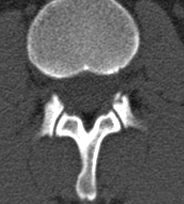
CT close-up of L1, transverse slice.
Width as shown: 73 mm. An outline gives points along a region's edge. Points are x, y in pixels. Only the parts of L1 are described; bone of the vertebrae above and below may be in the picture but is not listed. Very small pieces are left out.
Of L1, the slice shows both laminae, both inferior articular processes and the spinous process.
{"right lamina of L1": "outline 73,115 80,116 84,122 87,130 87,148 79,149 70,138 61,137 69,117", "left lamina of L1": "outline 102,114 107,115 114,133 110,134 103,141 101,147 87,148 87,131 91,129 95,119", "right inferior articular process of L1": "outline 63,114 70,116 61,137 55,135 55,126", "left inferior articular process of L1": "outline 112,110 121,122 121,131 119,133 112,131 107,119 106,114", "spinous process of L1": "outline 95,147 100,147 97,164 98,191 96,199 90,202 78,198 75,193 75,182 81,169 79,149"}